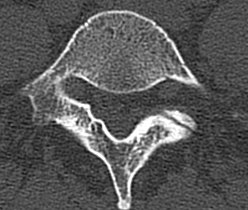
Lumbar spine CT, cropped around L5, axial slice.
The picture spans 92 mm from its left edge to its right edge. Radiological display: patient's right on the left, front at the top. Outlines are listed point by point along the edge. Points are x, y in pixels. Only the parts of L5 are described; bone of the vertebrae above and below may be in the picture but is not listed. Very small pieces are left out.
Vertebral body of L5: outline (108, 9) (136, 11) (156, 21) (196, 75) (112, 95) (49, 68) (82, 23).
Right pedicle of L5: outline (48, 68) (69, 75) (62, 84) (66, 93) (32, 93) (31, 82).
Position of the left pedicle of L5: outline (184, 75) (195, 75) (205, 89) (199, 90) (170, 78).
The right transverse process of L5 is at outline (25, 85) (31, 85) (34, 89) (30, 96) (13, 93) (18, 91) (15, 88).
Right lamina and pars region of L5: outline (32, 93) (66, 93) (78, 101) (90, 102) (94, 115) (121, 138) (122, 162) (105, 162) (54, 121) (46, 126) (33, 123) (34, 108) (28, 96).
Position of the left lamina and pars region of L5: outline (147, 115) (157, 115) (155, 123) (180, 141) (162, 143) (146, 162) (122, 162) (121, 138) (129, 135) (141, 118).
Left inferior articular process of L5: outline (157, 115) (166, 115) (188, 127) (192, 131) (191, 136) (181, 141) (175, 140) (155, 124).
Position of the spinous process of L5: outline (106, 162) (146, 162) (133, 181) (133, 206) (129, 209) (115, 206) (115, 190).
- The slice cuts L5 through the vertebral body, both pedicles, the right transverse process, both laminae with the pars regions, the left inferior articular process and the spinous process.